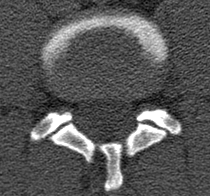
CT close-up of L4, axial slice.
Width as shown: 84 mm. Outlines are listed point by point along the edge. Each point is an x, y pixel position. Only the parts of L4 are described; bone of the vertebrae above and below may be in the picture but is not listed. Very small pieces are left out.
- Parts of L4 on this slice: the vertebral body, both laminae, both inferior articular processes and the spinous process.
The vertebral body of L4 is at outline 100,13 111,15 131,13 152,21 166,39 169,47 168,59 152,64 152,61 143,55 141,47 134,39 125,37 122,31 107,27 80,35 71,42 66,52 61,54 51,69 43,67 41,58 43,43 56,26 71,20 78,20 81,16 88,17.
Position of the right lamina of L4: outline 76,127 98,146 108,142 109,158 98,152 89,164 80,155 60,147 73,134.
The left lamina of L4 is at outline 137,126 152,146 134,157 129,157 125,153 121,158 109,158 108,142 119,142 123,145 129,133.
Position of the right inferior articular process of L4: outline 70,123 76,126 73,135 60,146 54,145 49,140 50,136 60,127.
Position of the left inferior articular process of L4: outline 138,122 149,123 164,129 167,132 166,138 159,144 152,145 138,129.
The spinous process of L4 is at outline 115,157 122,159 124,183 119,189 107,192 104,189 106,158.